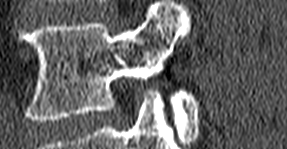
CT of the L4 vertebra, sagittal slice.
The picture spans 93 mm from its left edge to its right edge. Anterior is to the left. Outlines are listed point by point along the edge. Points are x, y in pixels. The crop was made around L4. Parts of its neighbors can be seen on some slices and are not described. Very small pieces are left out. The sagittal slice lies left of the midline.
- Parts of L4 on this slice: the vertebral body, the left pedicle, the left superior articular process, the left lamina and pars region and the left inferior articular process.
Position of the vertebral body of L4: outline (78, 24) (106, 24) (112, 33) (109, 54) (115, 107) (62, 120) (29, 120) (24, 112) (35, 88) (37, 58) (16, 35) (39, 27).
Left pedicle of L4: outline (139, 27) (142, 78) (121, 78) (115, 81) (109, 63) (109, 42) (115, 33) (136, 30).
The left superior articular process of L4 is at outline (162, 0) (182, 2) (191, 19) (187, 36) (175, 46) (157, 42) (139, 27) (149, 6).
Left lamina and pars region of L4: outline (139, 27) (158, 42) (175, 46) (165, 70) (146, 80) (141, 77).
Left inferior articular process of L4: outline (177, 91) (199, 107) (199, 136) (189, 145) (180, 142) (175, 131) (168, 96).